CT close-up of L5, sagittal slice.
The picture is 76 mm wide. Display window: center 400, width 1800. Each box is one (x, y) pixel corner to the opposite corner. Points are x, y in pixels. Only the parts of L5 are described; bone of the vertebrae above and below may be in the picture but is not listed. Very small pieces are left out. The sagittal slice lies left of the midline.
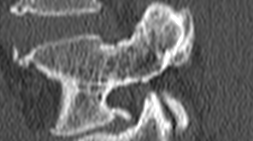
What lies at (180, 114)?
The left inferior articular process of L5.
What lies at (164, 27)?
The left superior articular process of L5.
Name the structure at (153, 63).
The left lamina and pars region of L5.
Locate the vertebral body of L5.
Box (20, 35) to (118, 136).
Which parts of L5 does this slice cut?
The vertebral body, the left pedicle, the left superior articular process, the left lamina and pars region and the left inferior articular process.